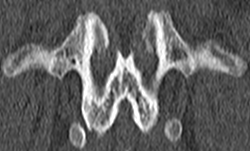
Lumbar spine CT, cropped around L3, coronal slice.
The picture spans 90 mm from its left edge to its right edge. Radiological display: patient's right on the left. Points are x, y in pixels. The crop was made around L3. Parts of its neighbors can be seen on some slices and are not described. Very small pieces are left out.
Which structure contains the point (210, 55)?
The left transverse process of L3.
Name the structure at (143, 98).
The left lamina and pars region of L3.
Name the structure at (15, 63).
The right transverse process of L3.
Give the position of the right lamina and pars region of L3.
(104, 101).
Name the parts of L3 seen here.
Both transverse processes, both superior articular processes, both laminae with the pars regions and the right inferior articular process.